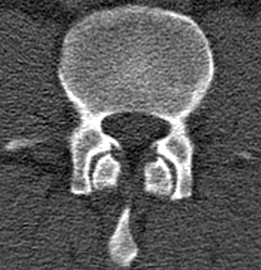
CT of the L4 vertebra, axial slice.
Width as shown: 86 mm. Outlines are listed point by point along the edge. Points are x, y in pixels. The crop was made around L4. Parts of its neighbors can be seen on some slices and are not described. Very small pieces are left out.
Findings: Parts of L4 on this slice: the vertebral body, both pedicles, both transverse processes, both superior articular processes and both laminae with the pars regions. On this slice the right pedicle is about 9 mm wide.
Vertebral body of L4: outline 128,4 184,13 207,34 216,73 203,105 189,116 105,117 73,107 64,95 57,67 67,30 91,12.
Position of the right pedicle of L4: outline 74,107 104,115 106,117 102,124 102,131 73,131 76,123.
The left pedicle of L4 is at outline 186,116 188,137 169,132 169,125 164,119.
Position of the right transverse process of L4: outline 15,137 47,137 49,140 23,151 5,151 3,146.
The left transverse process of L4 is at outline 234,151 249,151 253,160 243,161.
Right superior articular process of L4: outline 93,130 111,135 114,147 110,152 97,156 92,163 91,194 76,196 70,193 73,169 71,150 79,133.
Left superior articular process of L4: outline 169,132 186,142 192,158 193,194 180,201 169,199 174,189 174,169 168,161 156,154 152,145.
Right lamina and pars region of L4: outline 78,130 82,131 76,137 75,141 73,143 73,147 71,151 71,154 69,149 67,147 67,137 69,135 69,134 72,132 72,131 77,131.
The left lamina and pars region of L4 is at outline 176,134 185,135 193,141 194,143 193,160 190,157 189,150 186,143.